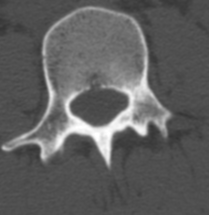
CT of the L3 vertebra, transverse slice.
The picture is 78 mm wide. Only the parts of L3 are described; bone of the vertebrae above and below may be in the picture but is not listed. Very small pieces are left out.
Parts of L3 on this slice: the vertebral body, both pedicles, the right transverse process, the right superior articular process, both laminae with the pars regions and the spinous process. Widths on this slice: right pedicle about 9 mm, left pedicle about 10 mm. On this slice the pedicles lie about 20 mm apart.